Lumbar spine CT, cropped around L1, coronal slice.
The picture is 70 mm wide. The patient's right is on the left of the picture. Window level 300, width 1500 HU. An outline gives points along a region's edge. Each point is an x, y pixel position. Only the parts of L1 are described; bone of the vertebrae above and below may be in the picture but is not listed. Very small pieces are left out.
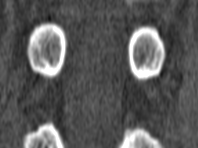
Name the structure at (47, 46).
The right pedicle of L1.
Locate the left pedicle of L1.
Outline 145,24 156,27 167,55 158,76 139,81 128,68 127,42 132,32.
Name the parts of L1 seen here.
Both pedicles.
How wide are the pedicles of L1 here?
Widths on this slice: right pedicle about 14 mm, left pedicle about 14 mm.